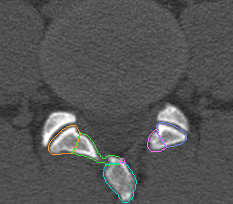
CT of the L4 vertebra, transverse slice, with outlines drawn in.
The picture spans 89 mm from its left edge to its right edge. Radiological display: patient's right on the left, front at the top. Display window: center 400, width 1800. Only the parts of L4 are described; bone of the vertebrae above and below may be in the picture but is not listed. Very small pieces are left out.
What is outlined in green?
The right lamina of L4.
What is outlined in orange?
The right inferior articular process of L4.
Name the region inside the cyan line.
The spinous process of L4.
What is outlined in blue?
The left inferior articular process of L4.
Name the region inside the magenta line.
The left lamina of L4.